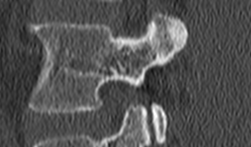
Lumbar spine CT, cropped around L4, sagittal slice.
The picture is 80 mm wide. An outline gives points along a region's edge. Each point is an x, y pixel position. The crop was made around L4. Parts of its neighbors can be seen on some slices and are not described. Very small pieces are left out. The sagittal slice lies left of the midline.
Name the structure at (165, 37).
The left superior articular process of L4.
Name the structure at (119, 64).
The left pedicle of L4.
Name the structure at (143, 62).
The left lamina and pars region of L4.
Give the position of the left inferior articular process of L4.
Outline 152,105 160,105 168,114 167,138 160,146 155,142 151,125.